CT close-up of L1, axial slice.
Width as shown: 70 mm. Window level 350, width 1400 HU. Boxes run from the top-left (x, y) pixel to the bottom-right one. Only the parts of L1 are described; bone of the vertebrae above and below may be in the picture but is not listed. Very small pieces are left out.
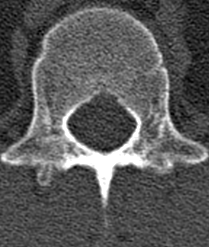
- Parts of L1 on this slice: the vertebral body, both pedicles, both transverse processes, the right superior articular process, both laminae with the pars regions and the spinous process.
Position of the vertebral body of L1: box (30, 6) to (170, 113).
Right pedicle of L1: box (25, 106) to (75, 137).
Left pedicle of L1: box (128, 103) to (179, 133).
Right transverse process of L1: box (0, 139) to (27, 166).
Left transverse process of L1: box (180, 135) to (208, 165).
The right superior articular process of L1 is at box (37, 170) to (60, 186).
Right lamina and pars region of L1: box (23, 135) to (103, 178).
The left lamina and pars region of L1 is at box (103, 132) to (182, 174).
Position of the spinous process of L1: box (95, 170) to (114, 209).